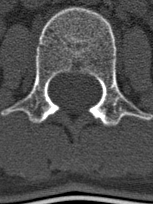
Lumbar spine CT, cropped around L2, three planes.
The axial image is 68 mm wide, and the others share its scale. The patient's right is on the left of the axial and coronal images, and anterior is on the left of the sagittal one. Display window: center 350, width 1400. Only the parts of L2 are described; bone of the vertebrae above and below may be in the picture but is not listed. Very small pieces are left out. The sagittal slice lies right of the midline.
Image 1, axial, parts of L2: the vertebral body, both pedicles, both transverse processes, both superior articular processes and both laminae with the pars regions.
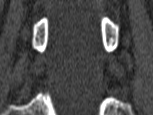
Image 2, coronal, parts of L2: both pedicles.
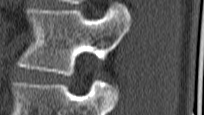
Image 3, sagittal, parts of L2: the vertebral body, the right pedicle, the right superior articular process, the right lamina and pars region and the right inferior articular process.
Widths on image 1: right pedicle about 7 mm, left pedicle about 8 mm. The interpedicular distance on image 1 is about 24 mm.